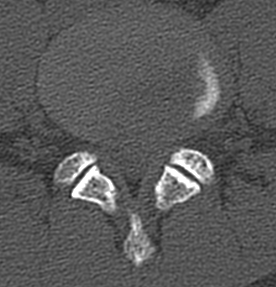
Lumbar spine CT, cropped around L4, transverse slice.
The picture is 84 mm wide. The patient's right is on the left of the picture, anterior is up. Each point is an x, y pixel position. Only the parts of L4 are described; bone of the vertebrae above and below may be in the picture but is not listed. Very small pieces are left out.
Of L4, the slice shows the vertebral body, both laminae, both inferior articular processes and the spinous process.
{"vertebral body of L4": "(205, 103)", "right lamina of L4": "(104, 195)", "left lamina of L4": "(166, 197)", "right inferior articular process of L4": "(82, 188)", "left inferior articular process of L4": "(185, 185)", "spinous process of L4": "(137, 247)"}